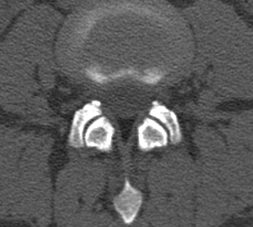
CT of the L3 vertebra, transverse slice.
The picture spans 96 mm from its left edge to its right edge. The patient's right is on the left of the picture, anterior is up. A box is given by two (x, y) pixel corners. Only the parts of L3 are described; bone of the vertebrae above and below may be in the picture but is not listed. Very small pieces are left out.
Of L3, the slice shows both laminae, both inferior articular processes and the spinous process.
The right lamina of L3 is at box (93, 120)-(115, 152).
Left lamina of L3: box (137, 119)-(157, 152).
The right inferior articular process of L3 is at box (84, 117)-(106, 148).
The left inferior articular process of L3 is at box (145, 118)-(168, 149).
Position of the spinous process of L3: box (113, 179)-(143, 225).